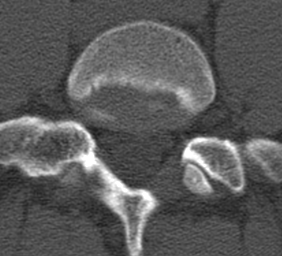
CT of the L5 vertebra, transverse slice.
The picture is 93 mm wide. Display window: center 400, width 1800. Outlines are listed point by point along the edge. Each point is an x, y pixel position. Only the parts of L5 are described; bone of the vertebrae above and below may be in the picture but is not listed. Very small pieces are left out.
Of L5, the slice shows the vertebral body and both inferior articular processes.
{"vertebral body of L5": "outline 137,19 180,27 206,53 218,94 202,114 192,116 171,95 135,87 108,88 74,105 64,98 64,74 83,46", "right inferior articular process of L5": "outline 71,168 78,170 79,182 70,193 62,193 56,183", "left inferior articular process of L5": "outline 186,164 198,165 204,171 215,194 200,197 190,191 182,181"}